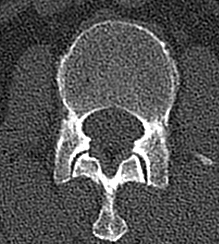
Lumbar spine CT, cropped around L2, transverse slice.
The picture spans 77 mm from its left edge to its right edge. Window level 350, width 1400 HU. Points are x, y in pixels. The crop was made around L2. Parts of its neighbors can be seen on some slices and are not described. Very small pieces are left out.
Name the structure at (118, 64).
The vertebral body of L2.
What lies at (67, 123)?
The right pedicle of L2.
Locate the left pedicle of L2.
(159, 129).